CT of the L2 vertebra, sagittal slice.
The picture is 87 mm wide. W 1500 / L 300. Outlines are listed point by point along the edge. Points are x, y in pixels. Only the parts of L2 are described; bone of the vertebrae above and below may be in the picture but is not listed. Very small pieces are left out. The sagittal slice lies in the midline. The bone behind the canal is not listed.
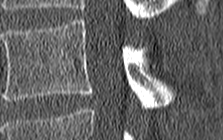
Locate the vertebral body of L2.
Outline (80, 19) (87, 25) (93, 95) (3, 102) (6, 59) (0, 32) (53, 28).
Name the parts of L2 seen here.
The vertebral body.